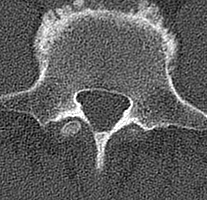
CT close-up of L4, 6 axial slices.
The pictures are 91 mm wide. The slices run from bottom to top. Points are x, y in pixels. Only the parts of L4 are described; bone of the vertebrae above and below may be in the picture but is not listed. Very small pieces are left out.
Image 1, axial, parts of L4: right inferior articular process of L4 at (70, 128); left inferior articular process of L4 at (132, 131).
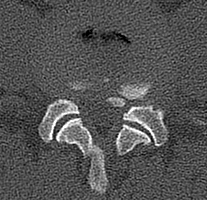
Image 2, axial, parts of L4: right lamina of L4 at (83, 139); left lamina of L4 at (124, 144); right inferior articular process of L4 at (68, 130); left inferior articular process of L4 at (140, 137); spinous process of L4 at (97, 177).
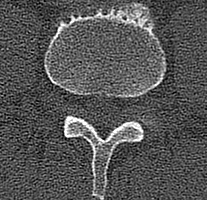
Image 3, axial, parts of L4: vertebral body of L4 at (116, 54); right lamina of L4 at (74, 127); left lamina of L4 at (126, 132); spinous process of L4 at (99, 164).
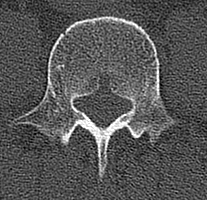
Image 4, axial, parts of L4: vertebral body of L4 at (108, 55); right pedicle of L4 at (53, 100); left pedicle of L4 at (154, 105); right transverse process of L4 at (33, 117); left transverse process of L4 at (167, 120); right superior articular process of L4 at (64, 142); right lamina and pars region of L4 at (63, 124); left lamina and pars region of L4 at (137, 124); spinous process of L4 at (101, 153).
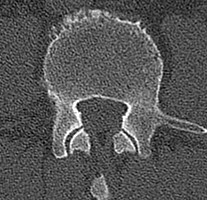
Image 5, axial, parts of L4: vertebral body of L4 at (93, 54); right pedicle of L4 at (58, 104); left pedicle of L4 at (151, 107); left transverse process of L4 at (164, 120); right superior articular process of L4 at (67, 123); left superior articular process of L4 at (137, 128); right lamina and pars region of L4 at (54, 116); left lamina and pars region of L4 at (152, 120).
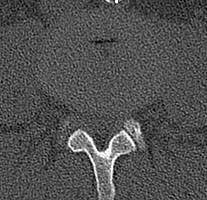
Image 6, axial, parts of L4: right superior articular process of L4 at (66, 123); left superior articular process of L4 at (134, 127).
Widths on image 4: right pedicle about 14 mm, left pedicle about 14 mm. The interpedicular distance on image 4 is about 24 mm. Midline anteroposterior diameter of the bony canal: about 13 mm. The vertebral body measures about 50 mm across at its waist and 36 mm from front to back.